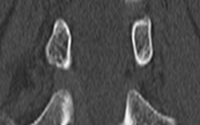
Lumbar spine CT, cropped around L1, coronal slice.
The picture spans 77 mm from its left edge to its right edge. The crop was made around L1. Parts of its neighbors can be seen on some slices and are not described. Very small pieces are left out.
Of L1, the slice shows both pedicles. On this slice the pedicles lie about 23 mm apart.